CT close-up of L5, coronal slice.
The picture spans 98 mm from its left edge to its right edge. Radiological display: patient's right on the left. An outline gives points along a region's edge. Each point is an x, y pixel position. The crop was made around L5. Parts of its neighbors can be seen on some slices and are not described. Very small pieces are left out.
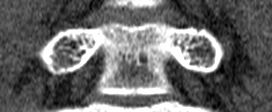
Parts of L5 on this slice: the vertebral body and both pedicles.
{"vertebral body of L5": "outline 109,21 131,24 165,21 180,28 174,34 177,59 168,70 169,80 176,85 177,93 93,92 103,68 94,57 99,36 96,28", "right pedicle of L5": "outline 77,27 99,29 99,47 78,71 52,74 42,58 44,47 57,32", "left pedicle of L5": "outline 178,28 214,34 225,49 217,71 196,75 177,61 172,33"}